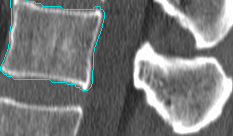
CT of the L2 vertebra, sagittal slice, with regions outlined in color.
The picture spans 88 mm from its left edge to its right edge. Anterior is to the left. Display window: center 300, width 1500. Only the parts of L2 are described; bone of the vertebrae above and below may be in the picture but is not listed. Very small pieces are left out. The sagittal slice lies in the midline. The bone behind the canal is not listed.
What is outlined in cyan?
The vertebral body of L2.